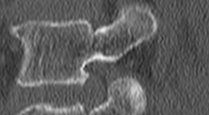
CT close-up of L4, sagittal slice.
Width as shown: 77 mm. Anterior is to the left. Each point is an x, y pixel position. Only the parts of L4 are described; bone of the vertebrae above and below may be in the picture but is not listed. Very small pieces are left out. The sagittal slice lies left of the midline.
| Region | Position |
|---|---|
| vertebral body of L4 | (55, 51) |
| left pedicle of L4 | (98, 47) |
| left superior articular process of L4 | (137, 20) |
| left lamina and pars region of L4 | (120, 44) |
Of L4, the slice shows the vertebral body, the left pedicle, the left superior articular process and the left lamina and pars region.